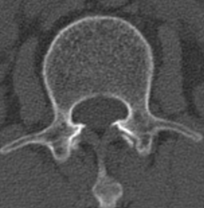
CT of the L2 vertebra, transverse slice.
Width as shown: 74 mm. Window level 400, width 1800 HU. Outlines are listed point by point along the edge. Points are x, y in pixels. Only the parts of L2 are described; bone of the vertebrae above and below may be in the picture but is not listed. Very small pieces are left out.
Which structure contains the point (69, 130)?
The right lamina and pars region of L2.
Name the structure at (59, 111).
The right pedicle of L2.
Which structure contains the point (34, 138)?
The right transverse process of L2.
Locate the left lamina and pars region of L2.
Outline 127,113 153,113 155,115 154,124 159,133 154,138 153,143 149,133 137,121 132,120 130,123 134,130 134,138 121,136 118,129 111,126 113,121 124,117.
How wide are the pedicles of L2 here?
On this slice the right pedicle is about 8 mm wide and the left pedicle about 9 mm.